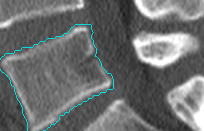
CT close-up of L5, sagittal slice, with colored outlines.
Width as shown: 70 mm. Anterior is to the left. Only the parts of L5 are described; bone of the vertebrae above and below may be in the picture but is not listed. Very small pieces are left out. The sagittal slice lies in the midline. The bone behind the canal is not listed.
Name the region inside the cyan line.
The vertebral body of L5.